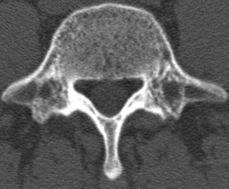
Lumbar spine CT, cropped around L5, axial slice.
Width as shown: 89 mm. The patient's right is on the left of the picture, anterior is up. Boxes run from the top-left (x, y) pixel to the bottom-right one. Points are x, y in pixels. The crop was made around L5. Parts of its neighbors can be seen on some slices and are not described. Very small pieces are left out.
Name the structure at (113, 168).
The spinous process of L5.
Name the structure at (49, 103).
The right lamina and pars region of L5.
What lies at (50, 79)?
The right pedicle of L5.
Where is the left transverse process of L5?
Box (175, 71) to (228, 103).
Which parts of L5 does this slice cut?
The vertebral body, both pedicles, both transverse processes, both laminae with the pars regions and the spinous process.